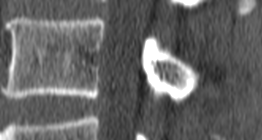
CT of the L3 vertebra, sagittal slice.
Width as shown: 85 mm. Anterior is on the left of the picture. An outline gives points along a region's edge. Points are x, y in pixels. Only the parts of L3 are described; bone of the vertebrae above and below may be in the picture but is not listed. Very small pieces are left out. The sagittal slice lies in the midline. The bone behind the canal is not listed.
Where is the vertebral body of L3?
Outline 14,18 102,18 105,35 93,57 100,79 98,96 7,97 2,88 7,83 12,43 5,26.
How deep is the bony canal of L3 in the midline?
Midline anteroposterior diameter of the bony canal: about 14 mm.